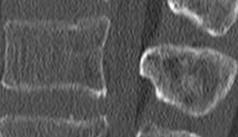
CT close-up of L4, sagittal slice.
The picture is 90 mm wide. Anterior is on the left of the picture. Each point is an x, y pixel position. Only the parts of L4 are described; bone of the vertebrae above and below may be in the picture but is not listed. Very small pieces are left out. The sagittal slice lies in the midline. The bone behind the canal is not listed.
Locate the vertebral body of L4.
(37, 56).
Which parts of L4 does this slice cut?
The vertebral body.
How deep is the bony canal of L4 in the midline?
Midline anteroposterior diameter of the bony canal: about 13 mm.